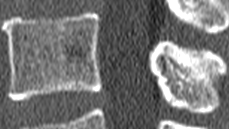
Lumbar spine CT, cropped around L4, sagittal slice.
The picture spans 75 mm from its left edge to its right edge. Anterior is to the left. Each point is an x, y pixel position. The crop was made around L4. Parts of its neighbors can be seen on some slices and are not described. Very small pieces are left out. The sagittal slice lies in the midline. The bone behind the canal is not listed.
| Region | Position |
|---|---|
| vertebral body of L4 | (48, 55) |
Of L4, the slice shows the vertebral body. The body is about 28 mm high at the front, 25 mm centrally and 28 mm at the back.